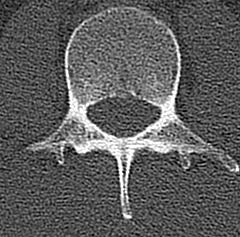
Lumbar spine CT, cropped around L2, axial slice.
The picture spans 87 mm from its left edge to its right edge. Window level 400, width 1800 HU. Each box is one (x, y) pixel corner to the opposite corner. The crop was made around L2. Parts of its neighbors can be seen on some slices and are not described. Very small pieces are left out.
{"vertebral body of L2": "box (64, 5) to (181, 107)", "right pedicle of L2": "box (59, 101) to (94, 127)", "left pedicle of L2": "box (149, 101) to (188, 128)", "right transverse process of L2": "box (32, 136) to (50, 151)", "left transverse process of L2": "box (193, 134) to (211, 152); box (218, 151) to (239, 173)", "right lamina and pars region of L2": "box (49, 124) to (124, 165)", "left lamina and pars region of L2": "box (123, 126) to (196, 170)", "spinous process of L2": "box (116, 160) to (133, 220)"}
Parts of L2 on this slice: the vertebral body, both pedicles, both transverse processes, both laminae with the pars regions and the spinous process. The interpedicular distance on this slice is about 26 mm.